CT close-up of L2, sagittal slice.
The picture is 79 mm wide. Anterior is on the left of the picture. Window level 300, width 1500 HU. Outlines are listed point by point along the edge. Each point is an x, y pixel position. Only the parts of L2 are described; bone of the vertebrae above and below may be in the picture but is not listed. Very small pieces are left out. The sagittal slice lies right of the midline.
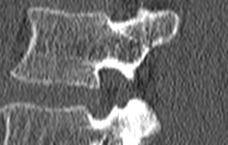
{"vertebral body of L2": "outline 30,5 101,10 111,17 99,89 26,86 11,79 30,38", "right pedicle of L2": "outline 112,22 123,22 121,71 117,71 116,68 105,68 105,54", "right superior articular process of L2": "outline 140,7 155,10 176,10 181,18 176,37 157,48 151,48 150,45 144,45 143,42 134,39 130,19 136,15", "right lamina and pars region of L2": "outline 127,19 130,19 133,37 139,42 144,42 145,45 151,45 152,49 138,69 135,80 131,81 121,72 123,22", "right inferior articular process of L2": "outline 145,105 151,105 156,112 157,123 154,125 150,118 149,110 146,109"}
Parts of L2 on this slice: the vertebral body, the right pedicle, the right superior articular process, the right lamina and pars region and the right inferior articular process.